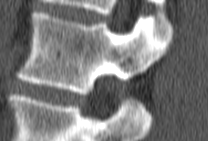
CT of the L1 vertebra, sagittal slice.
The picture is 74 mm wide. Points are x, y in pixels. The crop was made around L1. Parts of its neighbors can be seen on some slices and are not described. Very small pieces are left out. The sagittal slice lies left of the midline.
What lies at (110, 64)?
The left pedicle of L1.
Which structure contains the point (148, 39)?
The left superior articular process of L1.
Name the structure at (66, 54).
The vertebral body of L1.
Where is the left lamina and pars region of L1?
(130, 65).